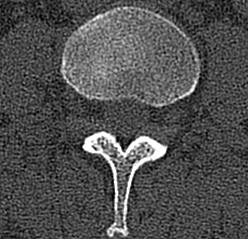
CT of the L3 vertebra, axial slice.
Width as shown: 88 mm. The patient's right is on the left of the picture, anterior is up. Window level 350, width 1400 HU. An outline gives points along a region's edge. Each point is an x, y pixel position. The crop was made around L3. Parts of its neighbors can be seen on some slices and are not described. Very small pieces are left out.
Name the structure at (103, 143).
The right lamina of L3.
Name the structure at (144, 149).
The left lamina of L3.
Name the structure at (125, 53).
The vertebral body of L3.
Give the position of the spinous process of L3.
Outline 112,170 136,171 128,204 129,234 123,237 119,234 109,237 106,233 113,221.
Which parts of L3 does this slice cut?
The vertebral body, both laminae and the spinous process.